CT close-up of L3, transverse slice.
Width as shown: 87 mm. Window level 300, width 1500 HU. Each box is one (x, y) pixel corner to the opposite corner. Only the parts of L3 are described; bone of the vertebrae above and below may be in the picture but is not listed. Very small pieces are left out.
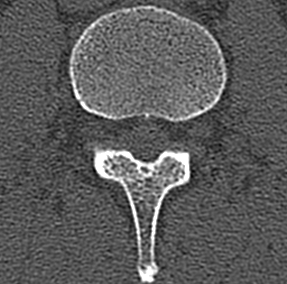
Parts of L3 on this slice: the vertebral body, both laminae and the spinous process.
{"vertebral body of L3": "box (67, 4) to (229, 122)", "right lamina of L3": "box (93, 148) to (146, 197)", "left lamina of L3": "box (146, 149) to (192, 197)", "spinous process of L3": "box (127, 195) to (165, 283)"}